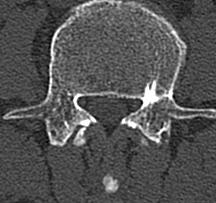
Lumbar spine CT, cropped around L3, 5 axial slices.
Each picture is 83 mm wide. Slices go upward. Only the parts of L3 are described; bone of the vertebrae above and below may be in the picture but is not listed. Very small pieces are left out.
Image 1, axial, parts of L3: the right inferior articular process and the spinous process.
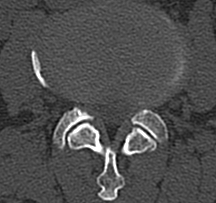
Image 2, axial, parts of L3: the vertebral body, both laminae, both inferior articular processes and the spinous process.
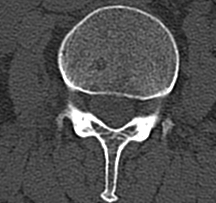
Image 3, axial, parts of L3: the vertebral body, the right pedicle, the right lamina and pars region, the left lamina and the spinous process.
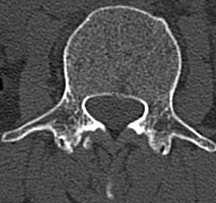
Image 4, axial, parts of L3: the vertebral body, both pedicles, both transverse processes, both superior articular processes, both laminae with the pars regions and the spinous process.
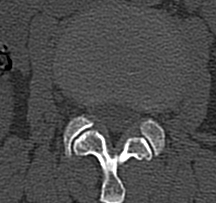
Image 5, axial, parts of L3: both superior articular processes.
On image 4 the right pedicle is about 10 mm wide and the left pedicle about 11 mm. On image 4 the pedicles lie about 22 mm apart. Midline anteroposterior diameter of the bony canal: about 12 mm. The vertebral body measures about 45 mm across at its waist and 35 mm from front to back.